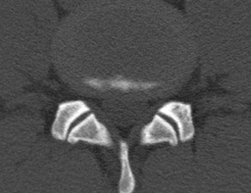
CT of the L5 vertebra, axial slice.
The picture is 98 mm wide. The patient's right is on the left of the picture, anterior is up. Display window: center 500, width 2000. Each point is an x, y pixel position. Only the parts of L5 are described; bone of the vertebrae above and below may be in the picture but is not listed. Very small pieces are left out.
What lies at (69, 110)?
The right superior articular process of L5.
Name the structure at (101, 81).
The vertebral body of L5.
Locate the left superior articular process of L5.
(181, 113).
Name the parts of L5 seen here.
The vertebral body and both superior articular processes.